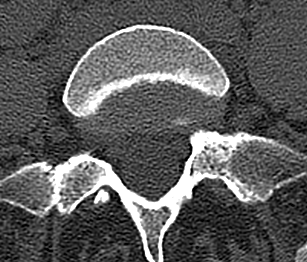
CT close-up of L5, transverse slice.
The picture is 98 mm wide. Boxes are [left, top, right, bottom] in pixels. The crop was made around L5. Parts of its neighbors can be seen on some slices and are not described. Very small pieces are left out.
- Parts of L5 on this slice: the vertebral body and the right inferior articular process.
Position of the vertebral body of L5: box [62, 23, 231, 121].
Position of the right inferior articular process of L5: box [93, 189, 110, 205].